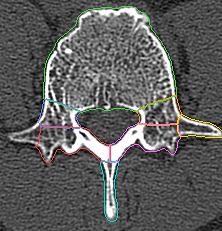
Lumbar spine CT, cropped around L4, axial slice, with colored outlines.
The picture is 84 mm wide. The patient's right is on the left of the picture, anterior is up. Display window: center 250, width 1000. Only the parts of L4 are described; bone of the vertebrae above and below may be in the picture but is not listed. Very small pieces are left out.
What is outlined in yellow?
The left transverse process of L4.
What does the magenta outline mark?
The left lamina and pars region of L4.
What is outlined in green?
The vertebral body of L4.
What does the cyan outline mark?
The spinous process of L4.
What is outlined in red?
The right lamina and pars region of L4.
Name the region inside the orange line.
The left pedicle of L4.
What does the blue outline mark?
The right pedicle of L4.